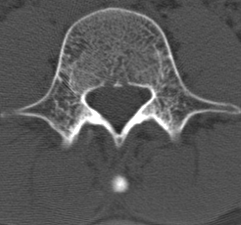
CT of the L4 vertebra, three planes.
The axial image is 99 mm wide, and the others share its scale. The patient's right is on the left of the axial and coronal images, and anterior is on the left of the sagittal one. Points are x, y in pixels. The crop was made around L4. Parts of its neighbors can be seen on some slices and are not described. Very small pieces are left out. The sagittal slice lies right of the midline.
Image 1, axial, parts of L4: vertebral body of L4 at (114, 46); right pedicle of L4 at (57, 92); left pedicle of L4 at (173, 88); right transverse process of L4 at (36, 109); left transverse process of L4 at (199, 105); right superior articular process of L4 at (69, 135); left superior articular process of L4 at (174, 137); right lamina and pars region of L4 at (57, 115); left lamina and pars region of L4 at (171, 116); spinous process of L4 at (118, 142).
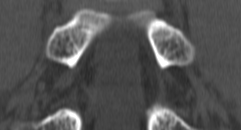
Image 2, coronal, parts of L4: vertebral body of L4 at (93, 21); right pedicle of L4 at (65, 44); left pedicle of L4 at (170, 46).
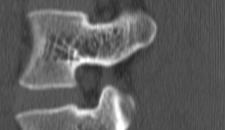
Image 3, sagittal, parts of L4: vertebral body of L4 at (58, 35); right pedicle of L4 at (92, 49); right superior articular process of L4 at (137, 29); right lamina and pars region of L4 at (114, 51).
Summary: Widths on image 1: right pedicle about 16 mm, left pedicle about 15 mm. The interpedicular distance on image 1 is about 25 mm. The bony canal measures about 15 mm from front to back in the midline.